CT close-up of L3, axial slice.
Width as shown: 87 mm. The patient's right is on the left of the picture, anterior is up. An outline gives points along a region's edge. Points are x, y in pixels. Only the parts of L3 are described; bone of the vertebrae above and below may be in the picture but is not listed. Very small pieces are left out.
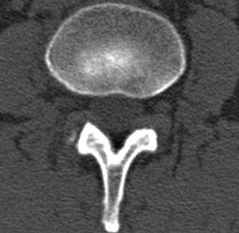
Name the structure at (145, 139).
The left lamina of L3.
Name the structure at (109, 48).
The vertebral body of L3.
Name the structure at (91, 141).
The right lamina of L3.
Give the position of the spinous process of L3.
Outline (101, 168) (128, 169) (120, 212) (121, 228) (118, 232) (107, 232) (101, 223) (103, 197).